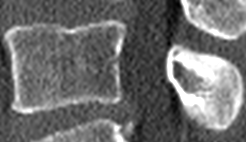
Lumbar spine CT, cropped around L5, sagittal slice.
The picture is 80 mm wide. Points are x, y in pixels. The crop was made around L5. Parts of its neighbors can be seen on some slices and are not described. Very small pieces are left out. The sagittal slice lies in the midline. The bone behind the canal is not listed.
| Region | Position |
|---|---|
| vertebral body of L5 | (53, 66) |
Of L5, the slice shows the vertebral body. Body height: about 29 mm anterior, 26 mm central, 28 mm posterior. The bony canal measures about 14 mm from front to back in the midline.